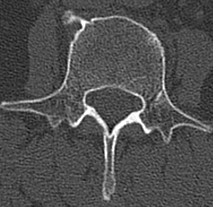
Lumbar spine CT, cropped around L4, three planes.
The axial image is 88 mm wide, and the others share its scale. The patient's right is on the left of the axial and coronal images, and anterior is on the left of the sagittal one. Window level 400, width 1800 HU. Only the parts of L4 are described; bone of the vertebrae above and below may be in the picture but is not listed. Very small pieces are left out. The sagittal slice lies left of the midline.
Image 1, axial, parts of L4: the vertebral body, both pedicles, both transverse processes, both laminae with the pars regions and the spinous process.
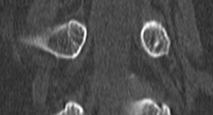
Image 2, coronal, parts of L4: both pedicles and the right transverse process.
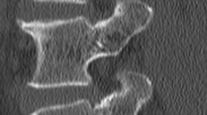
Image 3, sagittal, parts of L4: the vertebral body, the left pedicle, the left superior articular process and the left lamina and pars region.
Summary: Widths on image 1: right pedicle about 12 mm, left pedicle about 12 mm. The interpedicular distance on image 1 is about 22 mm.